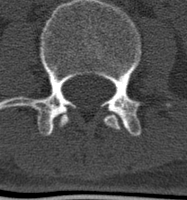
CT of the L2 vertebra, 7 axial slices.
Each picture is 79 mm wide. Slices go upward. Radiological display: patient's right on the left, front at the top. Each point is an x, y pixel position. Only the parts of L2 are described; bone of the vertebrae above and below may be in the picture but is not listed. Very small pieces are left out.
Image 1, axial, parts of L2: right inferior articular process of L2 at (64, 120); left inferior articular process of L2 at (112, 121).
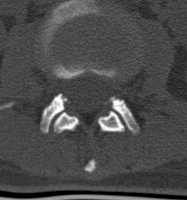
Image 2, axial, parts of L2: right lamina of L2 at (74, 120); left lamina of L2 at (101, 121); right inferior articular process of L2 at (61, 122); left inferior articular process of L2 at (115, 123); spinous process of L2 at (91, 166).
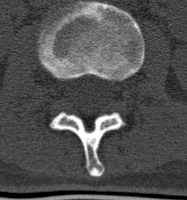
Image 3, axial, parts of L2: vertebral body of L2 at (110, 45); right lamina of L2 at (63, 121); left lamina of L2 at (104, 123); spinous process of L2 at (94, 166).
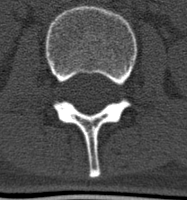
Image 4, axial, parts of L2: vertebral body of L2 at (88, 39); right lamina of L2 at (67, 113); left lamina of L2 at (111, 113); spinous process of L2 at (91, 143).
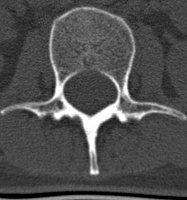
Image 5, axial, parts of L2: vertebral body of L2 at (84, 39); right pedicle of L2 at (59, 86); left pedicle of L2 at (122, 86); right transverse process of L2 at (25, 106); left transverse process of L2 at (151, 107); right lamina and pars region of L2 at (56, 108); left lamina and pars region of L2 at (125, 110); spinous process of L2 at (91, 138).
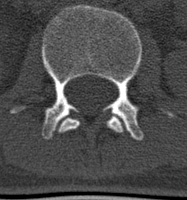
Image 6, axial, parts of L2: vertebral body of L2 at (80, 40); right pedicle of L2 at (59, 87); left pedicle of L2 at (122, 86); right transverse process of L2 at (16, 109); right superior articular process of L2 at (61, 109); left superior articular process of L2 at (122, 108).
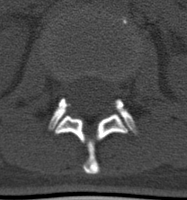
Image 7, axial, parts of L2: right superior articular process of L2 at (62, 105); left superior articular process of L2 at (118, 103).
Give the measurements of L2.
Summary: On image 5 the left pedicle is about 5 mm wide. Midline anteroposterior diameter of the bony canal: about 16 mm. The vertebral body measures about 38 mm across at its waist and 28 mm from front to back.